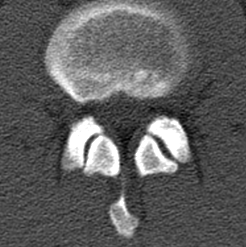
CT close-up of L3, axial slice.
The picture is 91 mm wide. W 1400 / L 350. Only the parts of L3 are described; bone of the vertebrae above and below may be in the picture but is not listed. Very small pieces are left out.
The slice cuts L3 through both laminae, both inferior articular processes and the spinous process.